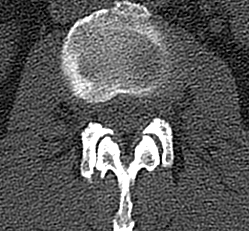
Lumbar spine CT, cropped around L3, axial slice.
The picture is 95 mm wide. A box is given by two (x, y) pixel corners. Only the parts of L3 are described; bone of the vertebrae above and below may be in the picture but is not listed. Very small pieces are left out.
- Of L3, the slice shows the vertebral body and both superior articular processes.
Position of the vertebral body of L3: box (60, 1)-(162, 103).
Position of the right superior articular process of L3: box (79, 122)-(112, 181).
The left superior articular process of L3 is at box (143, 117)-(174, 168).